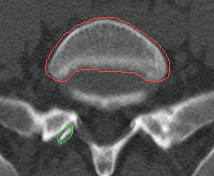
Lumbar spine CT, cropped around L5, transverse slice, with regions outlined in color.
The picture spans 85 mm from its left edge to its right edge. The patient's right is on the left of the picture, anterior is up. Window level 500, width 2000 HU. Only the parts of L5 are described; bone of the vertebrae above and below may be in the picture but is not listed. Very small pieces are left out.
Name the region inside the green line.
The right inferior articular process of L5.
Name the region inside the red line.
The vertebral body of L5.